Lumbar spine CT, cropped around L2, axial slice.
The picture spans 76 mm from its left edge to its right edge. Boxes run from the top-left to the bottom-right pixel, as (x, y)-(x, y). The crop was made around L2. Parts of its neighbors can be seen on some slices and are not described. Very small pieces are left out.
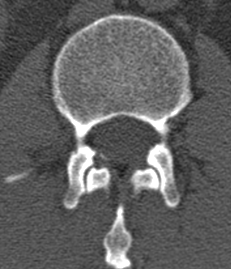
Of L2, the slice shows the vertebral body, both pedicles, the right transverse process and both superior articular processes.
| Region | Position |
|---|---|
| vertebral body of L2 | box (51, 14)-(191, 128) |
| right pedicle of L2 | box (72, 124)-(92, 140) |
| left pedicle of L2 | box (152, 123)-(170, 141) |
| right transverse process of L2 | box (5, 172)-(27, 183) |
| right superior articular process of L2 | box (61, 142)-(97, 209) |
| left superior articular process of L2 | box (145, 143)-(180, 208) |